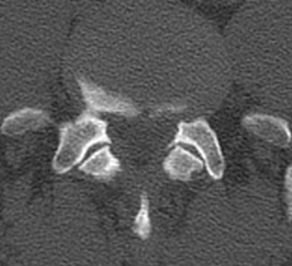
Lumbar spine CT, cropped around L4, transverse slice.
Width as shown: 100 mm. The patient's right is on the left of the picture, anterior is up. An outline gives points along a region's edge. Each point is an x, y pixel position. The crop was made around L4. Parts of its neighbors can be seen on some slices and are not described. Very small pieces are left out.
The slice cuts L4 through both laminae, both inferior articular processes and the spinous process.
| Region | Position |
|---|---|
| right lamina of L4 | outline (115, 155) (119, 158) (120, 161) (122, 163) (122, 165) (124, 167) (124, 172) (120, 172) (116, 176) (116, 178) (114, 180) (114, 182) (110, 182) (113, 178) (113, 175) (115, 172) (116, 166) (117, 165) (117, 160) |
| left lamina of L4 | outline (164, 155) (168, 155) (168, 166) (173, 176) (177, 181) (174, 182) (169, 178) (169, 176) (163, 171) (161, 167) (161, 157) |
| right inferior articular process of L4 | outline (104, 145) (108, 145) (115, 154) (117, 166) (113, 179) (107, 183) (99, 183) (94, 176) (79, 171) (78, 166) (90, 153) |
| left inferior articular process of L4 | outline (176, 144) (206, 162) (206, 169) (194, 172) (189, 185) (177, 181) (167, 167) (167, 155) |
| spinous process of L4 | outline (145, 193) (150, 200) (148, 208) (154, 231) (150, 239) (141, 243) (139, 237) (133, 233) (132, 220) (138, 212) (140, 197) |